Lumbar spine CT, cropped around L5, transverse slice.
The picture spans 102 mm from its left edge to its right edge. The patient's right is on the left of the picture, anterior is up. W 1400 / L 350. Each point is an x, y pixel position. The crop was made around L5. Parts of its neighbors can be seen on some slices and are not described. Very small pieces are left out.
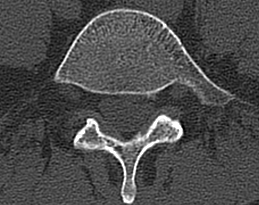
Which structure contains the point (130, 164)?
The spinous process of L5.
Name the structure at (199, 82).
The left pedicle of L5.
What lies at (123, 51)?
The vertebral body of L5.
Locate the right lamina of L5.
(90, 135).